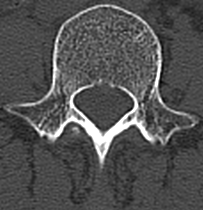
Lumbar spine CT, cropped around L4, three planes.
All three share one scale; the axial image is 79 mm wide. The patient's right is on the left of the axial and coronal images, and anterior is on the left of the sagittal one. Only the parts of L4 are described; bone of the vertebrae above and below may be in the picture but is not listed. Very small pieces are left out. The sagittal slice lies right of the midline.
Image 1, axial, parts of L4: the vertebral body, both pedicles, both transverse processes, the right superior articular process, both laminae with the pars regions and the spinous process.
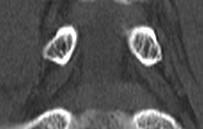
Image 2, coronal, parts of L4: both pedicles.
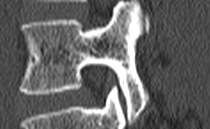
Image 3, sagittal, parts of L4: the vertebral body, the right pedicle, the right superior articular process, the right lamina and pars region and the right inferior articular process.
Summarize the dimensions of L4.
Summary: On image 1 the right pedicle is about 11 mm wide and the left pedicle about 11 mm. The interpedicular distance on image 1 is about 22 mm. The bony canal measures about 16 mm from front to back in the midline.